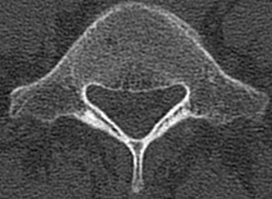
Lumbar spine CT, cropped around L5, axial slice.
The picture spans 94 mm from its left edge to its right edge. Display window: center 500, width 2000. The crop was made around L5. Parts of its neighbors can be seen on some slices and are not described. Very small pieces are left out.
Of L5, the slice shows the vertebral body, both pedicles, both transverse processes, both laminae with the pars regions and the spinous process.